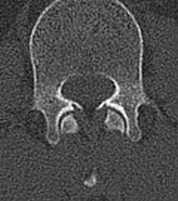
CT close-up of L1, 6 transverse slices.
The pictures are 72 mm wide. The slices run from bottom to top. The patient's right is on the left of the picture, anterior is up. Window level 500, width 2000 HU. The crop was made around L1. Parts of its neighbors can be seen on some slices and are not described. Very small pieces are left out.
Image 1, axial, parts of L1: the left inferior articular process and the spinous process.
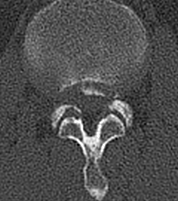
Image 2, axial, parts of L1: both laminae, both inferior articular processes and the spinous process.
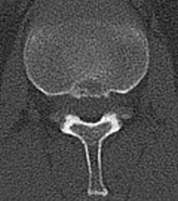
Image 3, axial, parts of L1: the vertebral body, both laminae and the spinous process.
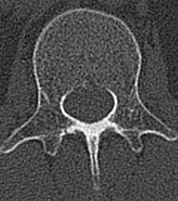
Image 4, axial, parts of L1: the vertebral body, both pedicles, both transverse processes, both superior articular processes, both laminae with the pars regions and the spinous process.
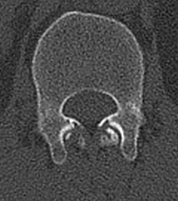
Image 5, axial, parts of L1: the vertebral body, both pedicles, both superior articular processes and both laminae with the pars regions.
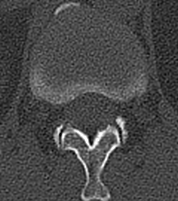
Image 6, axial, parts of L1: both superior articular processes.
Summary: On image 5 the right pedicle is about 10 mm wide and the left pedicle about 10 mm. The interpedicular distance on image 5 is about 22 mm. The bony canal measures about 12 mm from front to back in the midline. The vertebral body measures about 45 mm across at its waist and 33 mm from front to back.